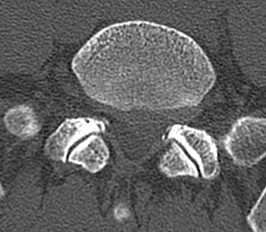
Lumbar spine CT, cropped around L5, transverse slice.
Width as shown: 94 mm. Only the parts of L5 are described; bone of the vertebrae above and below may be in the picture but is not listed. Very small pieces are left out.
Parts of L5 on this slice: the vertebral body, both laminae, both inferior articular processes and the spinous process.